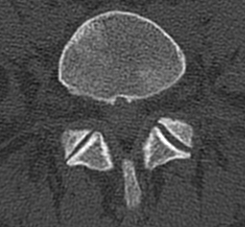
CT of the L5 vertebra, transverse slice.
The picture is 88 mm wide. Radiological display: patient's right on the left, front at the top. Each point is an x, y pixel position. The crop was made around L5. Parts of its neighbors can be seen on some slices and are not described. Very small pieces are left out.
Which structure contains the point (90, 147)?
The right inferior articular process of L5.
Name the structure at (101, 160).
The right lamina of L5.
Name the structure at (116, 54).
The vertebral body of L5.
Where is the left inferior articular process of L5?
(158, 140).
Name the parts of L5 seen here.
The vertebral body, both laminae, both inferior articular processes and the spinous process.